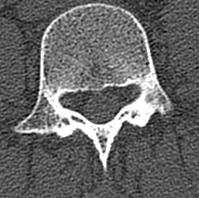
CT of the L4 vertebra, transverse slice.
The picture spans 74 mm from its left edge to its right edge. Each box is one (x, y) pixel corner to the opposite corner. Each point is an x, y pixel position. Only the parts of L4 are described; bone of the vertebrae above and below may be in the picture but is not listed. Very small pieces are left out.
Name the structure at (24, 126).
The right transverse process of L4.
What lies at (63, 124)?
The right lamina and pars region of L4.
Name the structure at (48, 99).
The right pedicle of L4.
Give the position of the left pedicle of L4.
Box (131, 75) to (169, 104).
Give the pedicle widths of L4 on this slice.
On this slice the right pedicle is about 8 mm wide and the left pedicle about 9 mm.